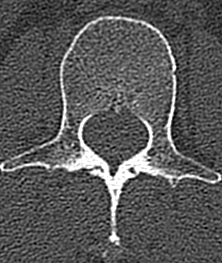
Lumbar spine CT, cropped around L2, transverse slice.
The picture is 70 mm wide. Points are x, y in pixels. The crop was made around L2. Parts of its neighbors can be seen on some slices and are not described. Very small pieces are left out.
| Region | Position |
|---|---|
| vertebral body of L2 | (121, 64) |
| right pedicle of L2 | (70, 130) |
| left pedicle of L2 | (158, 137) |
| right transverse process of L2 | (27, 159) |
| left transverse process of L2 | (192, 169) |
| right lamina and pars region of L2 | (68, 156) |
| left lamina and pars region of L2 | (166, 163) |
| spinous process of L2 | (114, 190) |
The slice cuts L2 through the vertebral body, both pedicles, both transverse processes, both laminae with the pars regions and the spinous process. On this slice the right pedicle is about 8 mm wide and the left pedicle about 8 mm. On this slice the pedicles lie about 20 mm apart.